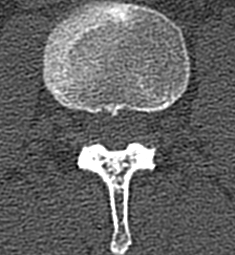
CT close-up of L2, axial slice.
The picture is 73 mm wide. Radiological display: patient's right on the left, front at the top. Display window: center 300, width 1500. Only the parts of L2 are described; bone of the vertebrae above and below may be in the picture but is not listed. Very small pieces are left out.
Of L2, the slice shows the vertebral body, both laminae and the spinous process.